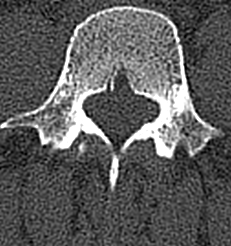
CT close-up of L4, axial slice.
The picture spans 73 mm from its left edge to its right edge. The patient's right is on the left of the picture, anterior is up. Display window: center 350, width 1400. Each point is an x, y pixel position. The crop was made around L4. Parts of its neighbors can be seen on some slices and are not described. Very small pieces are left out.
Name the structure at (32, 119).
The right transverse process of L4.
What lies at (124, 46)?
The vertebral body of L4.
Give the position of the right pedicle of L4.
(66, 100).
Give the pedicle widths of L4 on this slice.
Widths on this slice: right pedicle about 11 mm, left pedicle about 11 mm.